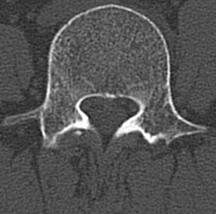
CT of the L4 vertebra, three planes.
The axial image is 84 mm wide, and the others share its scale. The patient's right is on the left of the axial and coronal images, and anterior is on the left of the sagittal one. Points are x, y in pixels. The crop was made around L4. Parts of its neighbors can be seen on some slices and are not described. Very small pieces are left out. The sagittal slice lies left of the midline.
Image 1, axial, parts of L4: vertebral body of L4 at (110, 51); right pedicle of L4 at (57, 98); left pedicle of L4 at (162, 101); right transverse process of L4 at (34, 114); left transverse process of L4 at (185, 128); right superior articular process of L4 at (51, 140); right lamina and pars region of L4 at (47, 121); left lamina and pars region of L4 at (154, 127).
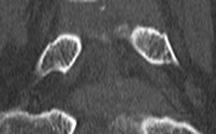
Image 2, coronal, parts of L4: vertebral body of L4 at (124, 30); right pedicle of L4 at (61, 54); left pedicle of L4 at (153, 46).
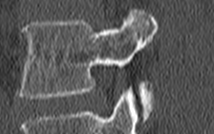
Image 3, sagittal, parts of L4: vertebral body of L4 at (58, 62); left pedicle of L4 at (102, 49); left superior articular process of L4 at (140, 25); left lamina and pars region of L4 at (125, 49); left inferior articular process of L4 at (146, 99).
Summary: Widths on image 1: right pedicle about 15 mm, left pedicle about 14 mm. The interpedicular distance on image 1 is about 22 mm.